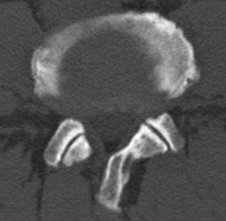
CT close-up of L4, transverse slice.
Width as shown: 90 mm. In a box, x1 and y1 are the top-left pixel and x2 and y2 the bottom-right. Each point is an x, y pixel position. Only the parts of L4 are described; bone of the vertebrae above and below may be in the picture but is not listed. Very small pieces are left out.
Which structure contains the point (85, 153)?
The right lamina of L4.
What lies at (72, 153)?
The right inferior articular process of L4.
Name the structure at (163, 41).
The vertebral body of L4.
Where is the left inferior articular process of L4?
Box x1=141 y1=124 x2=168 y2=155.